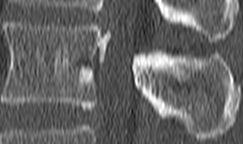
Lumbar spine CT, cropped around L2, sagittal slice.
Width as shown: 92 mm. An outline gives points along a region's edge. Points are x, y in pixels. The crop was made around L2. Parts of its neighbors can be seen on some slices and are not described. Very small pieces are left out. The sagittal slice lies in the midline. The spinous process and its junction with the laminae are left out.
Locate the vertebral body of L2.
Outline (2, 22) (28, 22) (30, 26) (85, 26) (97, 22) (110, 30) (105, 58) (103, 62) (96, 58) (94, 63) (98, 106) (83, 110) (69, 102) (26, 102) (23, 106) (1, 102) (9, 62).
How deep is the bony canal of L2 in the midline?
Midline anteroposterior diameter of the bony canal: about 10 mm.